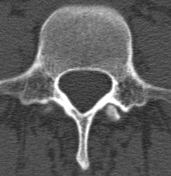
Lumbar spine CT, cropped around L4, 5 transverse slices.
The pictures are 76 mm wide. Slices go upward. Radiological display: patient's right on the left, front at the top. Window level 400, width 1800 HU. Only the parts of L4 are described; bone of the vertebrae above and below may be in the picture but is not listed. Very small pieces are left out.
Image 1, axial, parts of L4: the left inferior articular process.
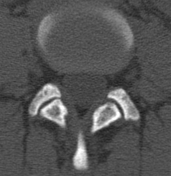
Image 2, axial, parts of L4: the vertebral body, both laminae, both inferior articular processes and the spinous process.
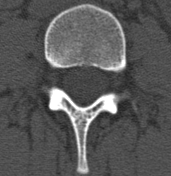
Image 3, axial, parts of L4: the vertebral body, the left pedicle, the right lamina, the left lamina and pars region and the spinous process.
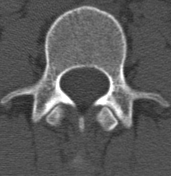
Image 4, axial, parts of L4: the vertebral body, both pedicles, both transverse processes, both superior articular processes, both laminae with the pars regions and the spinous process.
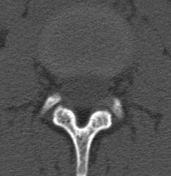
Image 5, axial, parts of L4: both superior articular processes.
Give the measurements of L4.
- On image 4 the right pedicle is about 8 mm wide and the left pedicle about 7 mm.
- The interpedicular distance on image 4 is about 21 mm.
- The bony canal measures about 18 mm from front to back in the midline.
- The vertebral body measures about 36 mm across at its waist and 26 mm from front to back.